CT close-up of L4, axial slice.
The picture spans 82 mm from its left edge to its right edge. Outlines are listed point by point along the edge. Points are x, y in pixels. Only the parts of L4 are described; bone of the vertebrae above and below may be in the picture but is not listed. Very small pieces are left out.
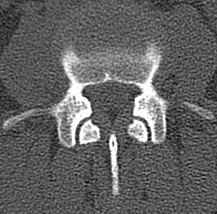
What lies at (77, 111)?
The right superior articular process of L4.
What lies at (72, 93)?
The right pedicle of L4.
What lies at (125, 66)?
The vertebral body of L4.
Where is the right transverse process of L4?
Outline (49, 106) (55, 106) (52, 116) (39, 115) (9, 129) (4, 130) (2, 127) (4, 121) (13, 115) (29, 109) (41, 109).
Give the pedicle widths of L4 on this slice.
On this slice the right pedicle is about 6 mm wide and the left pedicle about 6 mm.